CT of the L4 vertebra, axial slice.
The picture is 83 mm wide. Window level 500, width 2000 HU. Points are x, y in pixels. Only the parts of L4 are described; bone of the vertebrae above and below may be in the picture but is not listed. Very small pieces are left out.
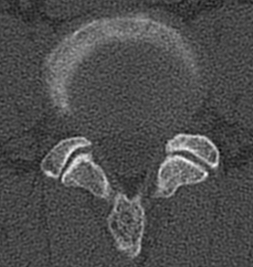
Parts of L4 on this slice: the vertebral body, both laminae, both inferior articular processes and the spinous process.
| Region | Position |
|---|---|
| vertebral body of L4 | (136, 28) |
| right lamina of L4 | (98, 184) |
| left lamina of L4 | (137, 199); (165, 187) |
| right inferior articular process of L4 | (77, 172) |
| left inferior articular process of L4 | (177, 167) |
| spinous process of L4 | (126, 222) |